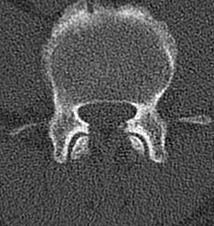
CT close-up of L4, transverse slice.
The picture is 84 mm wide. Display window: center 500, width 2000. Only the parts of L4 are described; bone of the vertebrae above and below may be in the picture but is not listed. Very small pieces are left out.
The slice cuts L4 through the vertebral body, both pedicles, both transverse processes, both superior articular processes and both laminae with the pars regions. Width of the right pedicle on this slice: about 11 mm.